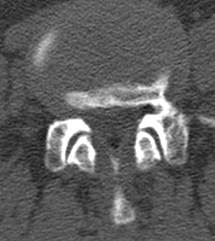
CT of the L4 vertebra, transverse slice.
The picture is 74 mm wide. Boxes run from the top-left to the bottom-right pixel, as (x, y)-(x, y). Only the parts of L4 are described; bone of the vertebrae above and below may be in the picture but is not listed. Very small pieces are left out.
The slice cuts L4 through the vertebral body, both laminae, both inferior articular processes and the spinous process.
{"vertebral body of L4": "box (32, 30)-(56, 70)", "right lamina of L4": "box (78, 145)-(96, 174)", "left lamina of L4": "box (134, 148)-(149, 170)", "right inferior articular process of L4": "box (64, 134)-(93, 166)", "left inferior articular process of L4": "box (134, 132)-(161, 166)", "spinous process of L4": "box (110, 185)-(136, 225)"}